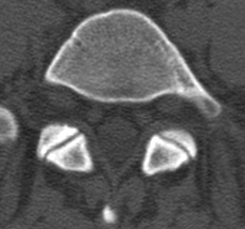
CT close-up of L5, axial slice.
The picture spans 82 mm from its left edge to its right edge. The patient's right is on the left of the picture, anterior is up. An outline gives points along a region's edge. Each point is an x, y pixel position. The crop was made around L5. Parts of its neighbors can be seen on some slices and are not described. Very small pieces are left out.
Findings: Parts of L5 on this slice: the vertebral body, the left pedicle, the right lamina, the left lamina and pars region and both inferior articular processes.
Vertebral body of L5: outline (110, 6) (151, 13) (202, 84) (122, 108) (43, 80) (46, 61) (71, 30).
Position of the left pedicle of L5: outline (201, 83) (215, 99) (217, 106) (196, 112) (189, 100) (175, 92).
Right lamina of L5: outline (88, 143) (95, 168) (91, 172) (64, 171) (79, 161).
The left lamina and pars region of L5 is at outline (146, 155) (169, 171) (149, 177) (142, 174) (139, 165).
Right inferior articular process of L5: outline (81, 132) (87, 133) (88, 143) (79, 162) (62, 171) (46, 161) (47, 154) (71, 141).
Position of the left inferior articular process of L5: outline (152, 134) (158, 134) (180, 145) (188, 154) (188, 163) (169, 171) (147, 155) (143, 158) (145, 138).